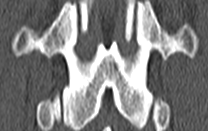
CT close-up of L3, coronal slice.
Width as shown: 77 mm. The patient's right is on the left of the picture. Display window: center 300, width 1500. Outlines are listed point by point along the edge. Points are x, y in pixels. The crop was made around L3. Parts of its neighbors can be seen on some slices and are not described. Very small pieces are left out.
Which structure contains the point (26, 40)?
The right transverse process of L3.
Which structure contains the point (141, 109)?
The left inferior articular process of L3.
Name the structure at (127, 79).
The left lamina and pars region of L3.
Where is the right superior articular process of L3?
Outline 71,1 78,8 77,41 53,47 48,38 49,29 63,4.